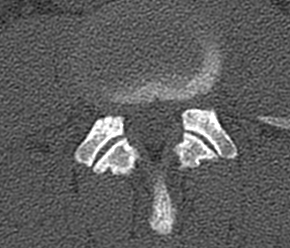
Lumbar spine CT, cropped around L3, transverse slice.
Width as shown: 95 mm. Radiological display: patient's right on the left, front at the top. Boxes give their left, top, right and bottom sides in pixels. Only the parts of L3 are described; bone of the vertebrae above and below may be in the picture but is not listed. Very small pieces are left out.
Of L3, the slice shows both laminae, both inferior articular processes and the spinous process.
Position of the right lamina of L3: box left=115, top=144, right=139, bottom=175.
Left lamina of L3: box left=173, top=145, right=196, bottom=170.
The right inferior articular process of L3 is at box left=93, top=137, right=129, bottom=174.
Left inferior articular process of L3: box left=178, top=132, right=217, bottom=166.
The spinous process of L3 is at box left=149, top=187, right=178, bottom=234.